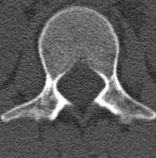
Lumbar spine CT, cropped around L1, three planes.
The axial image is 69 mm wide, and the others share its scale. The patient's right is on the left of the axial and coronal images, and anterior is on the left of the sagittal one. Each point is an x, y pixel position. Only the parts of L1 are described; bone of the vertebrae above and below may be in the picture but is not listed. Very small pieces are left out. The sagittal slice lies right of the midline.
Image 1, axial, parts of L1: vertebral body of L1 at (75, 36); right pedicle of L1 at (49, 82); left pedicle of L1 at (111, 81); right transverse process of L1 at (23, 110); left transverse process of L1 at (139, 110); right lamina and pars region of L1 at (48, 104); left lamina and pars region of L1 at (118, 102).
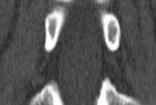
Image 2, coronal, parts of L1: vertebral body of L1 at (58, 15); right pedicle of L1 at (51, 38); left pedicle of L1 at (111, 27).
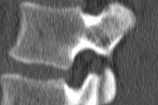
Image 3, sagittal, parts of L1: vertebral body of L1 at (48, 36); right pedicle of L1 at (82, 40); right superior articular process of L1 at (117, 19); right lamina and pars region of L1 at (101, 43); right inferior articular process of L1 at (109, 86).
- On image 1 the left pedicle is about 7 mm wide.